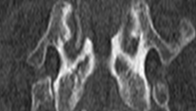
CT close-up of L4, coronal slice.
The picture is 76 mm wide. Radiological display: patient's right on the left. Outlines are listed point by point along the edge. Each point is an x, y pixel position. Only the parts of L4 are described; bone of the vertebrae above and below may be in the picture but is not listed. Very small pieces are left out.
Of L4, the slice shows the left transverse process, both superior articular processes, both laminae with the pars regions and both inferior articular processes.
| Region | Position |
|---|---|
| left transverse process of L4 | outline 188,18 195,28 195,37 175,54 166,41 175,38 178,25 |
| right superior articular process of L4 | outline 57,0 71,2 74,10 72,38 67,44 54,43 45,35 51,6 |
| left superior articular process of L4 | outline 133,0 146,0 150,5 156,31 152,40 139,43 128,34 122,38 120,35 125,11 |
| right lamina and pars region of L4 | outline 44,33 55,43 66,43 66,51 72,59 78,54 86,37 91,38 94,44 94,50 100,65 87,82 83,98 77,106 70,84 57,76 60,61 54,48 53,47 48,51 41,69 30,66 26,60 27,53 |
| left lamina and pars region of L4 | outline 156,30 177,55 171,64 163,65 156,53 152,50 146,59 147,79 141,81 123,102 117,83 104,64 110,54 111,38 120,32 125,49 132,53 138,42 151,40 |
| right inferior articular process of L4 | outline 56,76 70,83 76,99 75,110 55,110 53,80 |
| left inferior articular process of L4 | outline 146,79 151,87 150,108 146,110 130,110 125,102 133,88 |